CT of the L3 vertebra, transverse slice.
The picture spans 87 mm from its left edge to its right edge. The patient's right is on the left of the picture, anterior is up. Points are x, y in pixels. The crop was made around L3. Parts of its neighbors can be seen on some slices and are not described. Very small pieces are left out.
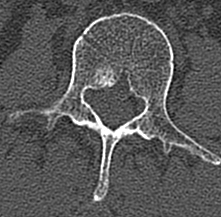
{"vertebral body of L3": "(125, 50)", "right pedicle of L3": "(74, 95)", "left pedicle of L3": "(157, 108)", "right transverse process of L3": "(15, 114); (45, 111)", "left transverse process of L3": "(182, 140)", "right lamina and pars region of L3": "(79, 115)", "left lamina and pars region of L3": "(148, 128)", "spinous process of L3": "(100, 191)"}
The slice cuts L3 through the vertebral body, both pedicles, both transverse processes, both laminae with the pars regions and the spinous process. On this slice the right pedicle is about 8 mm wide and the left pedicle about 9 mm.